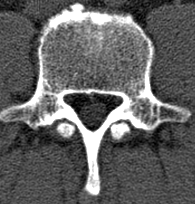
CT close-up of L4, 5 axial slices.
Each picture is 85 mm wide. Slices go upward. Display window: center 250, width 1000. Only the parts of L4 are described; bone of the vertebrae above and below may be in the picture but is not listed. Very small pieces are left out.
Image 1, axial, parts of L4: both inferior articular processes.
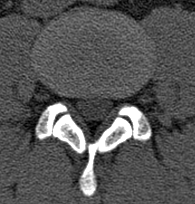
Image 2, axial, parts of L4: both laminae, both inferior articular processes and the spinous process.
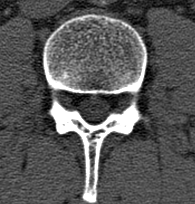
Image 3, axial, parts of L4: the vertebral body, both pedicles, both laminae with the pars regions and the spinous process.
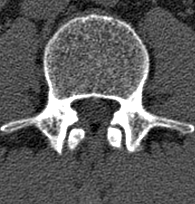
Image 4, axial, parts of L4: the vertebral body, both pedicles, both transverse processes, both superior articular processes and both laminae with the pars regions.
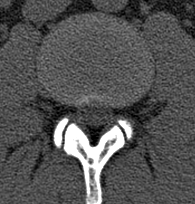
Image 5, axial, parts of L4: both superior articular processes.
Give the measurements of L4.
Widths on image 4: right pedicle about 11 mm, left pedicle about 10 mm. The interpedicular distance on image 4 is about 21 mm. Midline anteroposterior diameter of the bony canal: about 14 mm. The vertebral body measures about 44 mm across at its waist and 35 mm from front to back.